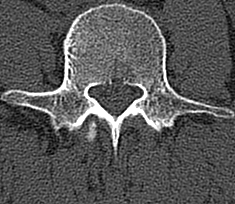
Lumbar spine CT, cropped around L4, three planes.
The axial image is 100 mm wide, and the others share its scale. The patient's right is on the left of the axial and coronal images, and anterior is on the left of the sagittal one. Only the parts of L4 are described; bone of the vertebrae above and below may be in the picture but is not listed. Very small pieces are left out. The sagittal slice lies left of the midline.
Image 1, axial, parts of L4: the vertebral body, both pedicles, both transverse processes, the right superior articular process, both laminae with the pars regions and the spinous process.
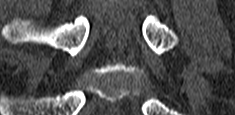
Image 2, coronal, parts of L4: the vertebral body, both pedicles and the right transverse process.
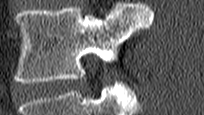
Image 3, sagittal, parts of L4: the vertebral body, the left pedicle, the left superior articular process and the left lamina and pars region.
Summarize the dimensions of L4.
Summary: On image 1 the right pedicle is about 12 mm wide and the left pedicle about 12 mm. The interpedicular distance on image 1 is about 23 mm.